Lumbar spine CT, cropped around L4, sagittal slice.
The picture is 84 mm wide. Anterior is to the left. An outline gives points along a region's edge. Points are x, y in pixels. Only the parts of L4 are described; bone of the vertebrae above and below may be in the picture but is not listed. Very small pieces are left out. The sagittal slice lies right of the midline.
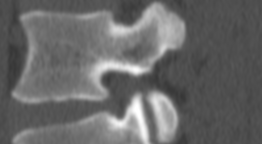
Findings: Of L4, the slice shows the vertebral body, the right pedicle, the right superior articular process, the right lamina and pars region and the right inferior articular process.
The vertebral body of L4 is at outline 30,9 59,14 115,12 116,31 105,43 109,70 103,85 112,91 110,98 103,103 41,105 13,100 10,94 27,48 19,14.
Right pedicle of L4: outline 118,20 129,23 129,75 107,73 105,42 116,30.
Position of the right superior articular process of L4: outline 150,2 163,2 185,20 186,38 181,49 158,51 139,44 140,34 134,22.
The right lamina and pars region of L4 is at outline 135,23 140,33 140,44 146,44 159,51 167,51 152,68 155,75 147,73 139,77 129,75 129,24.
Position of the right inferior articular process of L4: outline 148,87 165,92 176,106 179,115 176,143 154,141 155,125 146,99.